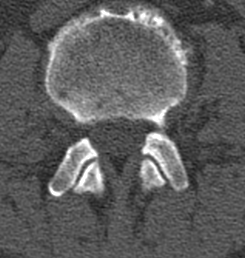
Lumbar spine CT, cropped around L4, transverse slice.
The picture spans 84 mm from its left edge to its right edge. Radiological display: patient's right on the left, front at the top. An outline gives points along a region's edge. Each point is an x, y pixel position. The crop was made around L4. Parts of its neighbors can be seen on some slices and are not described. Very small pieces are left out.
Parts of L4 on this slice: the vertebral body, the left pedicle and both superior articular processes.
Vertebral body of L4: outline (139, 4) (165, 15) (193, 48) (185, 100) (148, 121) (75, 120) (44, 92) (48, 43) (71, 18) (102, 6) (124, 12).
Left pedicle of L4: outline (159, 114) (167, 114) (167, 127) (163, 131) (157, 131) (154, 125) (148, 122) (150, 117).
Position of the right superior articular process of L4: outline (84, 137) (93, 143) (99, 157) (86, 163) (74, 188) (60, 198) (52, 197) (47, 189) (48, 182) (66, 148).
Left superior articular process of L4: outline (149, 132) (160, 132) (176, 145) (190, 179) (190, 186) (185, 190) (176, 191) (159, 165) (151, 157) (142, 154) (145, 136).